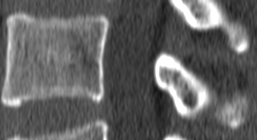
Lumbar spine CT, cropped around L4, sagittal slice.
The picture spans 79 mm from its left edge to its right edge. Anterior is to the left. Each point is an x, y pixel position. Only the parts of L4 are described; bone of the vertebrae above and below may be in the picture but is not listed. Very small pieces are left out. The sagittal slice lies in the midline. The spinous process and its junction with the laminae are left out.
- Of L4, the slice shows the vertebral body.
The vertebral body of L4 is at (44, 56).